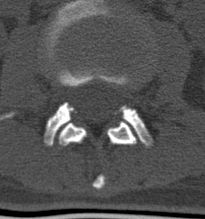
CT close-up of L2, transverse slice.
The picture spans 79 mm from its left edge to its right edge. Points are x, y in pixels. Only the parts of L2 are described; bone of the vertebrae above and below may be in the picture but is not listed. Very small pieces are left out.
Of L2, the slice shows both laminae, both inferior articular processes and the spinous process.
The right lamina of L2 is at (81, 133).
Left lamina of L2: (111, 132).
Position of the right inferior articular process of L2: (67, 133).
Position of the left inferior articular process of L2: (125, 133).
Spinous process of L2: (99, 183).